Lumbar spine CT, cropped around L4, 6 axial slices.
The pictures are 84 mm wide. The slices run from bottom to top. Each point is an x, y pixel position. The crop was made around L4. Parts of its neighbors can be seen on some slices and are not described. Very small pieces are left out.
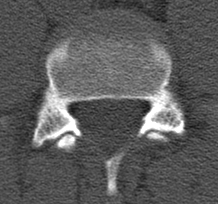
Image 1, axial, parts of L4: right inferior articular process of L4 at (67, 142); left inferior articular process of L4 at (156, 136).
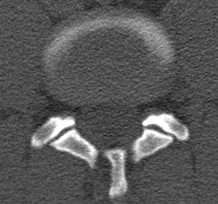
Image 2, axial, parts of L4: vertebral body of L4 at (159, 45); right lamina of L4 at (82, 149); left lamina of L4 at (141, 148); right inferior articular process of L4 at (63, 141); left inferior articular process of L4 at (160, 140); spinous process of L4 at (118, 184).
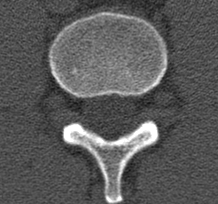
Image 3, axial, parts of L4: vertebral body of L4 at (107, 53); right lamina of L4 at (74, 134); left lamina of L4 at (147, 134); spinous process of L4 at (112, 171).
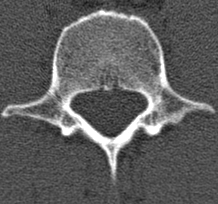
Image 4, axial, parts of L4: vertebral body of L4 at (105, 50); right pedicle of L4 at (53, 98); left pedicle of L4 at (167, 96); right transverse process of L4 at (33, 109); left transverse process of L4 at (188, 106); right lamina and pars region of L4 at (69, 122); left lamina and pars region of L4 at (151, 121); spinous process of L4 at (112, 162).
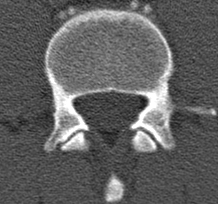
Image 5, axial, parts of L4: vertebral body of L4 at (98, 50); right pedicle of L4 at (59, 102); left pedicle of L4 at (162, 100); left transverse process of L4 at (200, 110); right superior articular process of L4 at (72, 122); left superior articular process of L4 at (148, 119); right lamina and pars region of L4 at (56, 114); left lamina and pars region of L4 at (166, 112).
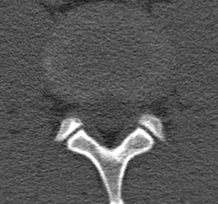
Image 6, axial, parts of L4: right superior articular process of L4 at (70, 124); left superior articular process of L4 at (154, 124).
- Widths on image 4: right pedicle about 11 mm, left pedicle about 11 mm.
- The interpedicular distance on image 4 is about 28 mm.
- The bony canal measures about 16 mm from front to back in the midline.
- The body is about 47 mm wide and 31 mm deep at mid-height.